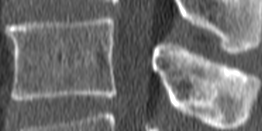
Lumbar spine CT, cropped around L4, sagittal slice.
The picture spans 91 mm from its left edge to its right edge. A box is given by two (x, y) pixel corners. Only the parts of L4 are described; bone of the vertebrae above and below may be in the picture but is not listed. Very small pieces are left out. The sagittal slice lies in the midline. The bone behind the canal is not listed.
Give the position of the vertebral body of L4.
Box (4, 16)-(117, 103).
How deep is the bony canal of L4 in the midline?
The bony canal measures about 14 mm from front to back in the midline.